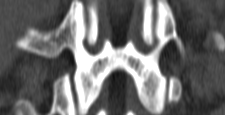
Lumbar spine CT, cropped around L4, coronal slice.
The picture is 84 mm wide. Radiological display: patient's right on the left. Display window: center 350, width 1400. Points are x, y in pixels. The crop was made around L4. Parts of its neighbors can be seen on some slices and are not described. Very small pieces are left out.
Parts of L4 on this slice: both transverse processes, both superior articular processes, both laminae with the pars regions and both inferior articular processes.
{"right transverse process of L4": "(36, 41)", "left transverse process of L4": "(219, 40)", "right superior articular process of L4": "(74, 23)", "left superior articular process of L4": "(165, 30)", "right lamina and pars region of L4": "(95, 69)", "left lamina and pars region of L4": "(142, 68)", "right inferior articular process of L4": "(85, 95)", "left inferior articular process of L4": "(154, 99)"}